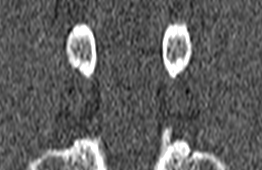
Lumbar spine CT, cropped around L2, coronal slice.
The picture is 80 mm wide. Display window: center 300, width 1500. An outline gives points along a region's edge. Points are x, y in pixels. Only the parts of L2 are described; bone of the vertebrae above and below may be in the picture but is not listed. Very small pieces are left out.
The right pedicle of L2 is at outline 80,22 91,25 96,40 97,66 92,77 82,77 71,69 65,55 67,35.
Left pedicle of L2: outline 171,21 188,25 193,45 191,62 178,77 169,77 162,60 163,33.
Findings: The slice cuts L2 through both pedicles. On this slice the pedicles lie about 21 mm apart.